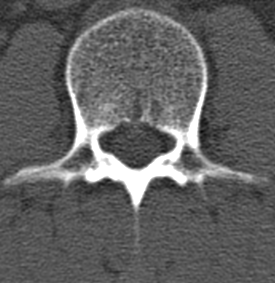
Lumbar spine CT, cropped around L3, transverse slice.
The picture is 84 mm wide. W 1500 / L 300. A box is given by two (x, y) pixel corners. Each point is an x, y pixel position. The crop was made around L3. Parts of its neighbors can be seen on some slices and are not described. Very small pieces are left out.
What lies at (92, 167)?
The right lamina and pars region of L3.
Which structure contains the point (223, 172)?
The left transverse process of L3.
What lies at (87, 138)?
The right pedicle of L3.
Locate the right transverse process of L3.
Box (5, 161)-(55, 186).
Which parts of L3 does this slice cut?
The vertebral body, both pedicles, both transverse processes, both laminae with the pars regions and the spinous process.
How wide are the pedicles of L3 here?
Widths on this slice: right pedicle about 8 mm, left pedicle about 8 mm.